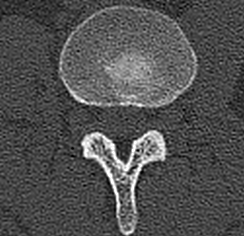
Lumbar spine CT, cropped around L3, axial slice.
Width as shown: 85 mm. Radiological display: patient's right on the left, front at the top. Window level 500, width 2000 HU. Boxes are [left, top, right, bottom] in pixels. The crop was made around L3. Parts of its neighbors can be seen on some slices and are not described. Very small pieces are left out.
The slice cuts L3 through the vertebral body, both laminae and the spinous process.
Vertebral body of L3: box [56, 3, 198, 110].
The right lamina of L3 is at box [79, 130, 124, 173].
Left lamina of L3: box [124, 128, 169, 171].
The spinous process of L3 is at box [105, 169, 140, 235].